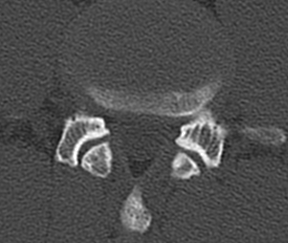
Lumbar spine CT, cropped around L5, transverse slice.
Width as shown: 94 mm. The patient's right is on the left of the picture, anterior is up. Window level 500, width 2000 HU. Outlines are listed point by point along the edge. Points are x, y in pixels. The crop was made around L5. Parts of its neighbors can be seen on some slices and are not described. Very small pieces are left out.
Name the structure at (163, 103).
The vertebral body of L5.
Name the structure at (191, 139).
The left superior articular process of L5.
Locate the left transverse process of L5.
Outline 258,127 276,127 283,130 286,135 283,145 257,143 250,140 244,133 246,128.